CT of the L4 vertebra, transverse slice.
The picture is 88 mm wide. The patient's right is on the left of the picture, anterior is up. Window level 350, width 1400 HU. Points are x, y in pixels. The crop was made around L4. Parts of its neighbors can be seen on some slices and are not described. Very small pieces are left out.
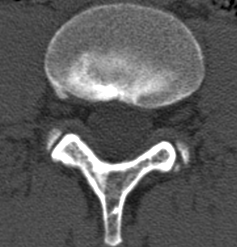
Findings: Of L4, the slice shows the vertebral body, both laminae, both inferior articular processes and the spinous process.
The vertebral body of L4 is at (139, 55).
Right lamina of L4: (99, 174).
The left lamina of L4 is at (128, 173).
The right inferior articular process of L4 is at (60, 152).
The left inferior articular process of L4 is at (172, 154).
The spinous process of L4 is at (112, 201).